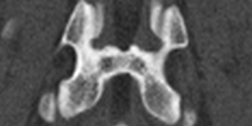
CT close-up of L4, coronal slice.
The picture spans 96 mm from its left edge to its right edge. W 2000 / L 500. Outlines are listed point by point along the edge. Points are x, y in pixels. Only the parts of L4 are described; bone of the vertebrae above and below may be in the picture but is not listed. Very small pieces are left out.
- Of L4, the slice shows the right transverse process, both superior articular processes, both laminae with the pars regions and both inferior articular processes.
Right transverse process of L4: outline (13, 17) (24, 19) (22, 27) (18, 29) (20, 34) (15, 40) (4, 40) (0, 37) (0, 32) (6, 20).
Right superior articular process of L4: outline (77, 0) (87, 0) (100, 12) (101, 20) (98, 23) (97, 37) (71, 37) (66, 35) (65, 28) (69, 12).
The left superior articular process of L4 is at outline (172, 4) (182, 8) (186, 18) (188, 39) (183, 42) (170, 42) (159, 38) (161, 34) (161, 14).
The right lamina and pars region of L4 is at outline (64, 29) (72, 37) (98, 36) (96, 47) (114, 45) (125, 51) (125, 74) (105, 87) (106, 93) (92, 109) (82, 106) (78, 88) (58, 86) (71, 76) (73, 69) (74, 53) (70, 47) (51, 55).
Position of the left lamina and pars region of L4: outline (159, 38) (171, 42) (188, 39) (194, 57) (188, 57) (184, 49) (170, 53) (166, 69) (173, 90) (164, 95) (153, 117) (142, 108) (135, 83) (125, 73) (125, 51) (128, 44) (155, 51) (162, 43).
Right inferior articular process of L4: outline (58, 86) (79, 88) (82, 94) (82, 105) (87, 110) (70, 120) (61, 117) (57, 109).
Position of the left inferior articular process of L4: outline (172, 90) (182, 92) (182, 116) (178, 123) (166, 125) (155, 117) (155, 111) (160, 106) (159, 102) (165, 99) (164, 94).